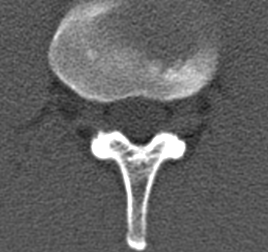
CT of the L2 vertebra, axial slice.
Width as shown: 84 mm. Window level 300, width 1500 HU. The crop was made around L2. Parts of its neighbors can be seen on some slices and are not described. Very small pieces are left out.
Parts of L2 on this slice: the vertebral body, both laminae and the spinous process.